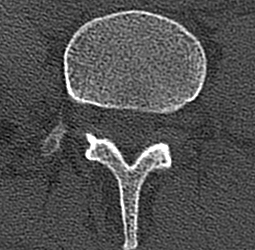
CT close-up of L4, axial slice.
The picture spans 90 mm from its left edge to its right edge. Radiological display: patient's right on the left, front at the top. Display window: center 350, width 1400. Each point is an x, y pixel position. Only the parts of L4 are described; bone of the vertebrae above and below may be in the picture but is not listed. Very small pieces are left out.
Findings: Of L4, the slice shows the vertebral body, the right transverse process, the right lamina and pars region, the left lamina and the spinous process.
The vertebral body of L4 is at (134, 60).
Right transverse process of L4: (46, 143).
Right lamina and pars region of L4: (104, 151).
The left lamina of L4 is at (157, 157).
Spinous process of L4: (129, 187).